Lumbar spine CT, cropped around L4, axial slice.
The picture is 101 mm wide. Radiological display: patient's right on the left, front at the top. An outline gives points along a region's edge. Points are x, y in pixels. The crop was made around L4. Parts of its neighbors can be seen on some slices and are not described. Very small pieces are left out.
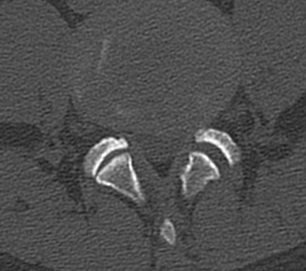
- Parts of L4 on this slice: both laminae, both inferior articular processes and the spinous process.
Right lamina of L4: outline 132,158 145,194 145,201 141,204 119,195 112,188 121,184.
Position of the left lamina of L4: outline 190,152 193,159 210,182 203,191 184,198 181,193 180,173 181,168 189,159.
The right inferior articular process of L4 is at outline 125,152 131,159 121,185 116,188 99,186 95,174 112,156.
Position of the left inferior articular process of L4: outline 192,151 200,151 202,155 206,153 216,161 221,170 221,178 218,181 210,182 207,179 193,160.
Spinous process of L4: outline 166,216 176,227 174,246 168,244 160,236 159,230.